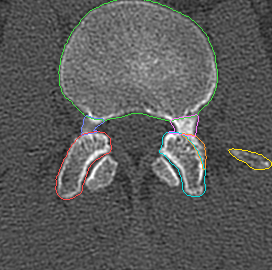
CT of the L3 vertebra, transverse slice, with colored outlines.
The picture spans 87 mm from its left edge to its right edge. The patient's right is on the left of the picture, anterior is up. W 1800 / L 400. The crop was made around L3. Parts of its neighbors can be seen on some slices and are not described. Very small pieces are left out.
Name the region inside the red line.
The right superior articular process of L3.
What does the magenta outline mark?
The left pedicle of L3.
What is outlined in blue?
The right pedicle of L3.
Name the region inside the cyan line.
The left superior articular process of L3.
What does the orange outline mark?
The left lamina and pars region of L3.
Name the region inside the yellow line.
The left transverse process of L3.
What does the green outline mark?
The vertebral body of L3.